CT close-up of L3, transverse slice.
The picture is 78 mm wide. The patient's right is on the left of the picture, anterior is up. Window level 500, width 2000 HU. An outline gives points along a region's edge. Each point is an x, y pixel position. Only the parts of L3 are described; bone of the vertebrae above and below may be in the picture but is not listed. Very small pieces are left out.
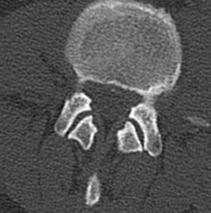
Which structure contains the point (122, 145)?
The left lamina of L3.
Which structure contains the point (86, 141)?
The right lamina of L3.
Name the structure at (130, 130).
The left inferior articular process of L3.
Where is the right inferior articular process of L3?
Outline 87,116 92,116 92,126 79,139 68,139 68,134 76,124.